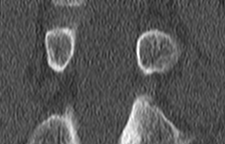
CT close-up of L2, coronal slice.
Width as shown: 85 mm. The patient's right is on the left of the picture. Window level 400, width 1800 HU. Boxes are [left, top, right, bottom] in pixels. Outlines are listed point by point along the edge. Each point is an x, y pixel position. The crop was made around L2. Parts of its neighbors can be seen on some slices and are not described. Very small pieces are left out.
Findings: The slice cuts L2 through the vertebral body, both pedicles and the left transverse process. On this slice the right pedicle is about 12 mm wide and the left pedicle about 14 mm. On this slice the pedicles lie about 23 mm apart.
Position of the vertebral body of L2: outline 77,24 78,31 75,39 75,37 70,32 68,34 62,34 60,32 46,31 52,29 56,25 63,26.
Right pedicle of L2: box [44, 31, 76, 74].
Left pedicle of L2: box [135, 29, 175, 75].
The left transverse process of L2 is at box [171, 36, 181, 63].